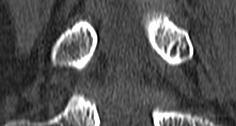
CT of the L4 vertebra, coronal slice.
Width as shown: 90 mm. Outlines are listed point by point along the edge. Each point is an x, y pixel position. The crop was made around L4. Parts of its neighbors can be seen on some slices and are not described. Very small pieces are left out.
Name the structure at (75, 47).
The right pedicle of L4.
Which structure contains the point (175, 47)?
The left pedicle of L4.
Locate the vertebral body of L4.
Outline 146,11 164,11 171,20 174,20 165,26 167,28 174,28 174,32 161,35 156,40 155,50 159,55 151,50 145,33 143,21 146,18 142,13.
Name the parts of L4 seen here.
The vertebral body and both pedicles.
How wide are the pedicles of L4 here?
On this slice the right pedicle is about 15 mm wide and the left pedicle about 15 mm.